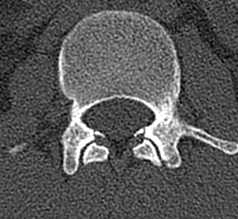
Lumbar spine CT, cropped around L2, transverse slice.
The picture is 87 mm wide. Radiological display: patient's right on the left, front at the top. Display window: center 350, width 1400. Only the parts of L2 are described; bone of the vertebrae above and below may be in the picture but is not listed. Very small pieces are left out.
Findings: The slice cuts L2 through the vertebral body, both pedicles, both transverse processes, both superior articular processes and both laminae with the pars regions.